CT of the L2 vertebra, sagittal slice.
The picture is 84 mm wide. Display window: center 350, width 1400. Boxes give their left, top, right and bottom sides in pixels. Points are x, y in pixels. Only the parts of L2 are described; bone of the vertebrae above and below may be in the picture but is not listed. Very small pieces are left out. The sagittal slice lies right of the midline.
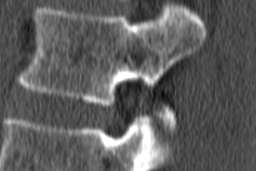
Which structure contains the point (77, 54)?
The vertebral body of L2.
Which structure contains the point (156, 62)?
The right lamina and pars region of L2.
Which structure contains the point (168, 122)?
The right inferior articular process of L2.
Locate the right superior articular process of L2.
Box left=151, top=2, right=203, bottom=61.
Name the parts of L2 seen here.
The vertebral body, the right pedicle, the right superior articular process, the right lamina and pars region and the right inferior articular process.